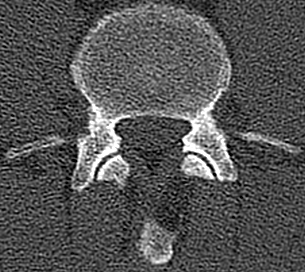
CT of the L4 vertebra, transverse slice.
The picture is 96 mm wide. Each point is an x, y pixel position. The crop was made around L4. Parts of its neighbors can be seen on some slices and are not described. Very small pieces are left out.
- Parts of L4 on this slice: the vertebral body, both pedicles, both transverse processes, both superior articular processes and both laminae with the pars regions.
- Widths on this slice: right pedicle about 9 mm, left pedicle about 8 mm.
Position of the vertebral body of L4: (155, 60).
The right pedicle of L4 is at (96, 123).
Left pedicle of L4: (207, 122).
Right transverse process of L4: (49, 141).
Left transverse process of L4: (285, 145).
The right superior articular process of L4 is at (90, 156).
Position of the left superior articular process of L4: (204, 144).
Position of the right lamina and pars region of L4: (80, 141).
The left lamina and pars region of L4 is at (220, 137).